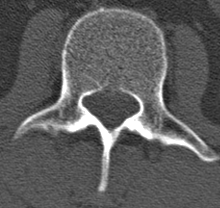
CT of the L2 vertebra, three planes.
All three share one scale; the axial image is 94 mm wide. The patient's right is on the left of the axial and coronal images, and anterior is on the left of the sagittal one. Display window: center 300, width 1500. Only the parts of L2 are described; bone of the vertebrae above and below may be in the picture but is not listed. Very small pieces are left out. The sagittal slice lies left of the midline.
Image 1, axial, parts of L2: the vertebral body, both pedicles, both transverse processes, both laminae with the pars regions and the spinous process.
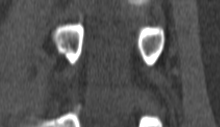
Image 2, coronal, parts of L2: both pedicles.
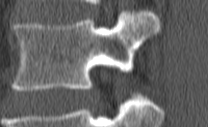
Image 3, sagittal, parts of L2: the vertebral body, the left pedicle, the left superior articular process and the left lamina and pars region.
On image 1 the right pedicle is about 11 mm wide and the left pedicle about 11 mm. The interpedicular distance on image 1 is about 23 mm. Midline anteroposterior diameter of the bony canal: about 14 mm.